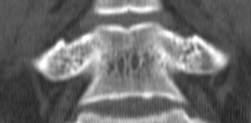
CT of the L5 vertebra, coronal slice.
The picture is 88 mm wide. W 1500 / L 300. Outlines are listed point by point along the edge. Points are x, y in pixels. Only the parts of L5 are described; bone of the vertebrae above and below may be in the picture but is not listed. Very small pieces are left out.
Position of the vertebral body of L5: outline (129, 21) (171, 29) (169, 40) (176, 44) (170, 52) (185, 72) (175, 79) (185, 104) (162, 99) (76, 104) (90, 82) (82, 72) (89, 50) (85, 33).
The right pedicle of L5 is at outline (81, 33) (86, 33) (85, 40) (90, 47) (83, 74) (64, 82) (44, 79) (53, 72) (50, 62) (52, 53) (56, 52) (54, 42) (58, 39) (75, 41).
Position of the left pedicle of L5: outline (170, 30) (186, 37) (201, 36) (207, 59) (205, 63) (216, 70) (191, 76) (179, 67) (175, 67) (181, 60) (176, 54) (169, 52) (175, 45) (168, 41).
Right transverse process of L5: outline (51, 46) (56, 52) (52, 54) (50, 61) (53, 73) (48, 73) (44, 79) (32, 74) (31, 61).
The left transverse process of L5 is at outline (201, 36) (211, 44) (218, 46) (228, 54) (232, 54) (231, 61) (225, 69) (216, 70) (205, 64) (207, 58).
- The slice cuts L5 through the vertebral body, both pedicles and both transverse processes.